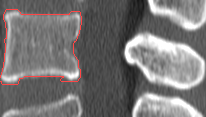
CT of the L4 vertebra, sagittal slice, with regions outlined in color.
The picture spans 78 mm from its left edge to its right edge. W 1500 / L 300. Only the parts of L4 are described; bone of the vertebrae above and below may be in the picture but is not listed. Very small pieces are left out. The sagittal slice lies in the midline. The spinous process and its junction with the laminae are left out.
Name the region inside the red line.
The vertebral body of L4.